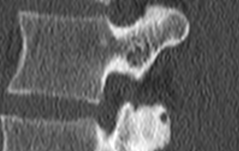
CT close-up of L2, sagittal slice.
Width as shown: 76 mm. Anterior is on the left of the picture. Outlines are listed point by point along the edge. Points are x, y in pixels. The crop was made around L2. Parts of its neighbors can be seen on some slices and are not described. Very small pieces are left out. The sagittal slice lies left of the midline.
Findings: Of L2, the slice shows the vertebral body, the left pedicle, the left superior articular process and the left lamina and pars region.
Vertebral body of L2: outline 18,10 52,17 109,16 114,26 101,104 35,95 14,98 5,92 20,48.
Position of the left pedicle of L2: outline 113,24 128,27 129,58 125,75 108,75 107,72 108,42.
Position of the left superior articular process of L2: outline 149,4 179,8 190,22 186,40 161,53 135,44 130,25.
Left lamina and pars region of L2: outline 128,27 136,44 160,53 140,82 127,75.